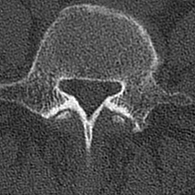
CT close-up of L4, 6 transverse slices.
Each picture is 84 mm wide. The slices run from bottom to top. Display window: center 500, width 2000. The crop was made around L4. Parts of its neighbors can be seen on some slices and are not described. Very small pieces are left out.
Image 1, axial, parts of L4: both inferior articular processes.
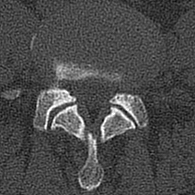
Image 2, axial, parts of L4: both laminae, both inferior articular processes and the spinous process.
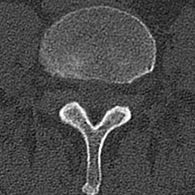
Image 3, axial, parts of L4: the vertebral body, both laminae and the spinous process.
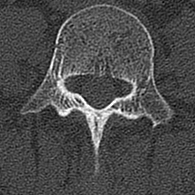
Image 4, axial, parts of L4: the vertebral body, both pedicles, both transverse processes, both laminae with the pars regions and the spinous process.
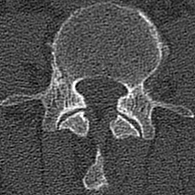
Image 5, axial, parts of L4: the vertebral body, both pedicles, both transverse processes, both superior articular processes and both laminae with the pars regions.
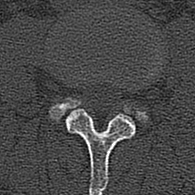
Image 6, axial, parts of L4: both superior articular processes.
On image 4 the right pedicle is about 10 mm wide and the left pedicle about 11 mm. On image 4 the pedicles lie about 27 mm apart. Midline anteroposterior diameter of the bony canal: about 13 mm. The body is about 46 mm wide and 32 mm deep at mid-height.